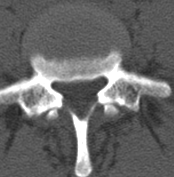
CT close-up of L4, 5 axial slices.
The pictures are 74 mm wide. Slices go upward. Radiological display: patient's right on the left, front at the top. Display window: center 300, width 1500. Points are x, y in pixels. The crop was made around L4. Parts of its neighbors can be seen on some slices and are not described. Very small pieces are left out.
Image 1, axial, parts of L4: right inferior articular process of L4 at (52, 114); left inferior articular process of L4 at (110, 110).
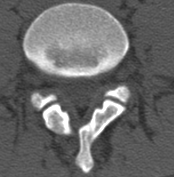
Image 2, axial, parts of L4: vertebral body of L4 at (71, 40); right lamina of L4 at (58, 122); left lamina of L4 at (101, 117); right inferior articular process of L4 at (50, 109); left inferior articular process of L4 at (116, 108); spinous process of L4 at (84, 159).
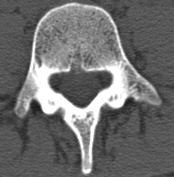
Image 3, axial, parts of L4: vertebral body of L4 at (76, 37); right pedicle of L4 at (37, 79); left pedicle of L4 at (123, 74); left transverse process of L4 at (151, 96); right lamina and pars region of L4 at (51, 102); left lamina and pars region of L4 at (115, 98); spinous process of L4 at (85, 141).
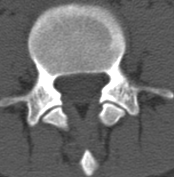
Image 4, axial, parts of L4: vertebral body of L4 at (72, 38); right pedicle of L4 at (44, 81); left pedicle of L4 at (117, 78); right transverse process of L4 at (10, 101); left transverse process of L4 at (165, 93); right superior articular process of L4 at (37, 105); left superior articular process of L4 at (127, 100); left lamina and pars region of L4 at (133, 89).
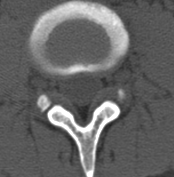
Image 5, axial, parts of L4: right superior articular process of L4 at (43, 103); left superior articular process of L4 at (122, 96).
On image 3 the right pedicle is about 11 mm wide and the left pedicle about 10 mm. The interpedicular distance on image 3 is about 25 mm. The bony canal measures about 14 mm from front to back in the midline. The body is about 41 mm wide and 29 mm deep at mid-height.